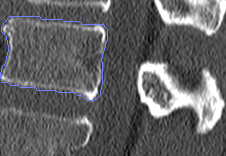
Lumbar spine CT, cropped around L2, sagittal slice, with outlines drawn in.
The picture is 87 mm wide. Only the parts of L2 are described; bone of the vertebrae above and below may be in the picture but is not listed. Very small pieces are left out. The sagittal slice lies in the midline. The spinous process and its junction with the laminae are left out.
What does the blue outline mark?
The vertebral body of L2.